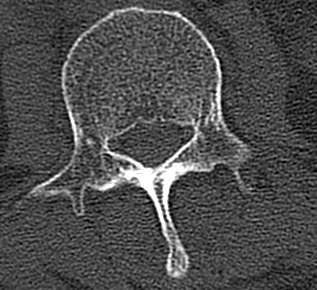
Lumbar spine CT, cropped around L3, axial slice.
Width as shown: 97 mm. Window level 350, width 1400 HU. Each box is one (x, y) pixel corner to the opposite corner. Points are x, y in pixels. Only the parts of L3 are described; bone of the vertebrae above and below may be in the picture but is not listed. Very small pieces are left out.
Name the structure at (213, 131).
The left pedicle of L3.
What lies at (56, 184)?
The right transverse process of L3.
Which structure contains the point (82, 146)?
The right pedicle of L3.
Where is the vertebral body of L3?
Box (59, 5) to (224, 140).
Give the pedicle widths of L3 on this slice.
On this slice the right pedicle is about 12 mm wide and the left pedicle about 10 mm.